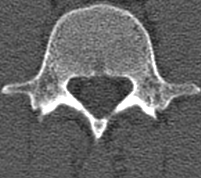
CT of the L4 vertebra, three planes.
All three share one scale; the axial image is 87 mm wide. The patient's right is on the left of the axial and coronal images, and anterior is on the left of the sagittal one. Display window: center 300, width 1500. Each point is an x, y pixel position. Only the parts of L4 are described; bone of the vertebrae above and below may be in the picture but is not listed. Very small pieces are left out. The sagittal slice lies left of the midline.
Image 1, axial, parts of L4: vertebral body of L4 at (92, 40); right pedicle of L4 at (47, 76); left pedicle of L4 at (150, 79); right transverse process of L4 at (26, 88); left transverse process of L4 at (168, 90); right superior articular process of L4 at (39, 113); right lamina and pars region of L4 at (44, 96); left lamina and pars region of L4 at (149, 99); spinous process of L4 at (97, 133).
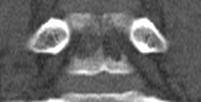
Image 2, coronal, parts of L4: vertebral body of L4 at (93, 65); right pedicle of L4 at (52, 37); left pedicle of L4 at (147, 39); right transverse process of L4 at (30, 42).
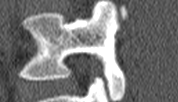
Image 3, sagittal, parts of L4: vertebral body of L4 at (52, 32); left pedicle of L4 at (78, 39); left superior articular process of L4 at (105, 13); left lamina and pars region of L4 at (98, 44); left inferior articular process of L4 at (116, 83).
On image 1 the right pedicle is about 14 mm wide. The bony canal measures about 16 mm from front to back in the midline.